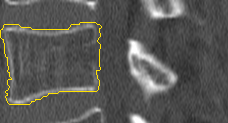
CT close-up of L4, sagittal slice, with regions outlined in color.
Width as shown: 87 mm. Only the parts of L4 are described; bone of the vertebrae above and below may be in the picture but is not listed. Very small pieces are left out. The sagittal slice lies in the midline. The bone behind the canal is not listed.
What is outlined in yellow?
The vertebral body of L4.